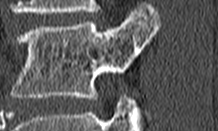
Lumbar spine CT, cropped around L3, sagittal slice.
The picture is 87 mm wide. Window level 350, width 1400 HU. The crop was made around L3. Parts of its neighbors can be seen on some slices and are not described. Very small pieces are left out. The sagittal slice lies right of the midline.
Findings: Parts of L3 on this slice: the vertebral body, the right pedicle, the right superior articular process and the right lamina and pars region.